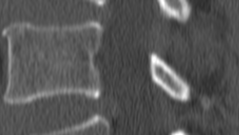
Lumbar spine CT, cropped around L4, sagittal slice.
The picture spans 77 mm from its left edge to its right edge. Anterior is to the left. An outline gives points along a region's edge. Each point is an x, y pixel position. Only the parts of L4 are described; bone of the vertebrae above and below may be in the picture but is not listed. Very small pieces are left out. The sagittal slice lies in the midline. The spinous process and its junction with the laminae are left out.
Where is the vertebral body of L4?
Outline (14, 20) (41, 25) (101, 20) (105, 26) (97, 55) (101, 97) (60, 94) (31, 104) (5, 104) (7, 51) (1, 29).
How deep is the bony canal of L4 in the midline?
The bony canal measures about 16 mm from front to back in the midline.